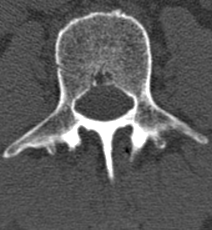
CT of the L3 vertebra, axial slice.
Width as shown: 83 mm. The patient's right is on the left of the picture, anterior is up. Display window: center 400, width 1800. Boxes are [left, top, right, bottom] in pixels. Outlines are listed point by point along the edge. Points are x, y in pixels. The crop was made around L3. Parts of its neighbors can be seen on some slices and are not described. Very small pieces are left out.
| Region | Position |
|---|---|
| vertebral body of L3 | box [54, 10, 154, 96] |
| right pedicle of L3 | box [46, 91, 83, 119] |
| left pedicle of L3 | box [126, 87, 166, 115] |
| right transverse process of L3 | outline 44,120 39,147 26,148 10,159 2,156 7,146 |
| left transverse process of L3 | outline 166,112 188,124 198,134 205,136 208,143 201,144 191,134 179,129 167,128 |
| right lamina and pars region of L3 | box [39, 115, 109, 155] |
| left lamina and pars region of L3 | box [106, 113, 168, 150] |
| spinous process of L3 | box [102, 141, 116, 183] |
Of L3, the slice shows the vertebral body, both pedicles, both transverse processes, both laminae with the pars regions and the spinous process. Widths on this slice: right pedicle about 7 mm, left pedicle about 8 mm. On this slice the pedicles lie about 20 mm apart.